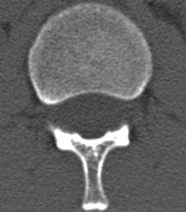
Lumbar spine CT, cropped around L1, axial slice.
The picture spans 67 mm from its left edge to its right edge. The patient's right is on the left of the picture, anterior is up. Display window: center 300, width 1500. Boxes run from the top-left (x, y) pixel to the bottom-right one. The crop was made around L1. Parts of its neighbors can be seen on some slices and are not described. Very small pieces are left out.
Findings: Of L1, the slice shows the vertebral body, both laminae and the spinous process.
The vertebral body of L1 is at box (27, 2) to (153, 105).
Right lamina of L1: box (49, 125) to (93, 159).
Position of the left lamina of L1: box (91, 123) to (131, 159).
The spinous process of L1 is at box (80, 158) to (109, 211).